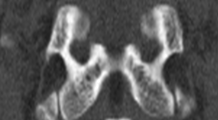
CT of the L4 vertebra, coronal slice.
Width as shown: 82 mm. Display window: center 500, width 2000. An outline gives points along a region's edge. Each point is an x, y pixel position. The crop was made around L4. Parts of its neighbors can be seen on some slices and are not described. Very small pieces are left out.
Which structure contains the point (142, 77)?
The left lamina and pars region of L4.
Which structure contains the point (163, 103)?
The left inferior articular process of L4.
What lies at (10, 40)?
The right transverse process of L4.
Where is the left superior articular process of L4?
Outline 157,4 173,4 178,11 184,31 178,49 160,45 152,34 149,12.